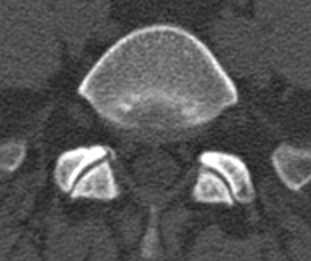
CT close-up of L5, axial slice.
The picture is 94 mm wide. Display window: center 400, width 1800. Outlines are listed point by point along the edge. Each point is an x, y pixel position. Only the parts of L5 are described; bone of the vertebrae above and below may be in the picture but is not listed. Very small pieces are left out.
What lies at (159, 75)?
The vertebral body of L5.
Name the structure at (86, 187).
The right inferior articular process of L5.
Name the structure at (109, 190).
The right lamina of L5.
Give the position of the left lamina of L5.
Outline (198, 178) (201, 192) (212, 204) (199, 204) (193, 201) (193, 185).